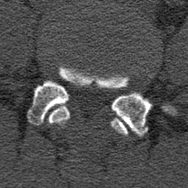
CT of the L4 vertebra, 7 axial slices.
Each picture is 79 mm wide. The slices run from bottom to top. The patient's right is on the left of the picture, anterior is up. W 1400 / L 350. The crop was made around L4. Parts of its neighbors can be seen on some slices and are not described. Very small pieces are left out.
Image 1, axial, parts of L4: both inferior articular processes.
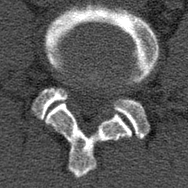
Image 2, axial, parts of L4: the vertebral body, both laminae, both inferior articular processes and the spinous process.
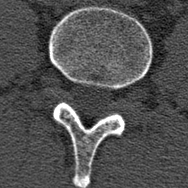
Image 3, axial, parts of L4: the vertebral body, both laminae and the spinous process.
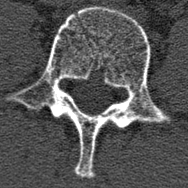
Image 4, axial, parts of L4: the vertebral body, both pedicles, both transverse processes, both laminae with the pars regions and the spinous process.
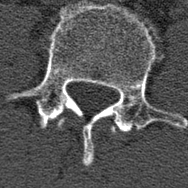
Image 5, axial, parts of L4: the vertebral body, both pedicles, both transverse processes, the right superior articular process, both laminae with the pars regions and the spinous process.
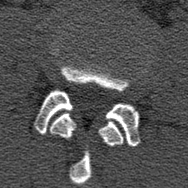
Image 6, axial, parts of L4: the vertebral body and both superior articular processes.
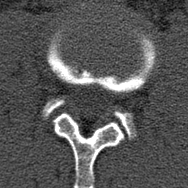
Image 7, axial, parts of L4: both superior articular processes.
Summary: Widths on image 5: right pedicle about 11 mm, left pedicle about 11 mm. On image 5 the pedicles lie about 25 mm apart. Midline anteroposterior diameter of the bony canal: about 14 mm. The vertebral body measures about 44 mm across at its waist and 32 mm from front to back.